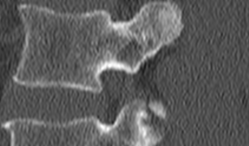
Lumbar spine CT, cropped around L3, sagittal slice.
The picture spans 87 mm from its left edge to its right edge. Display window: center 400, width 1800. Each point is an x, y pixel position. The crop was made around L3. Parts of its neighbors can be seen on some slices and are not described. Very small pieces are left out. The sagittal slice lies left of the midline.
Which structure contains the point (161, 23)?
The left superior articular process of L3.
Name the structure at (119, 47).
The left pedicle of L3.
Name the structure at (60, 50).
The vertebral body of L3.
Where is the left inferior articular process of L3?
(156, 108).